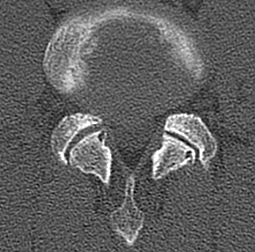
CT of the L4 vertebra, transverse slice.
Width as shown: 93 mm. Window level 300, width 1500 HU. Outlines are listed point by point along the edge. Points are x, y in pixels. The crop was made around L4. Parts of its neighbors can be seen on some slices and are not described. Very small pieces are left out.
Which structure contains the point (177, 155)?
The left inferior articular process of L4.
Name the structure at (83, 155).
The right inferior articular process of L4.
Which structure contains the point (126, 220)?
The spinous process of L4.
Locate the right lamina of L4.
Outline 107,146 111,148 112,173 109,183 104,184 94,175 86,174 109,149.